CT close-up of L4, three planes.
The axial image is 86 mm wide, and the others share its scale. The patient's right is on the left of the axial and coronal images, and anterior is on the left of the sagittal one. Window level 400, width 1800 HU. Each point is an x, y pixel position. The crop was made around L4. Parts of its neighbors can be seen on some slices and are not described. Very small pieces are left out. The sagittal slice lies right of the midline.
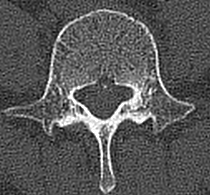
Image 1, axial, parts of L4: vertebral body of L4 at (104, 47); right pedicle of L4 at (54, 92); left pedicle of L4 at (157, 91); right transverse process of L4 at (27, 111); left transverse process of L4 at (177, 110); right lamina and pars region of L4 at (63, 115); left lamina and pars region of L4 at (138, 112); spinous process of L4 at (107, 177).
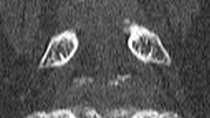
Image 2, coronal, parts of L4: vertebral body of L4 at (128, 27); right pedicle of L4 at (61, 48); left pedicle of L4 at (145, 46).
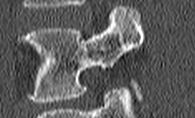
Image 3, sagittal, parts of L4: vertebral body of L4 at (59, 51); right pedicle of L4 at (92, 57); right superior articular process of L4 at (124, 22); right lamina and pars region of L4 at (112, 50); right inferior articular process of L4 at (136, 91).
On image 1 the right pedicle is about 13 mm wide and the left pedicle about 14 mm. On image 1 the pedicles lie about 23 mm apart. Midline anteroposterior diameter of the bony canal: about 12 mm.